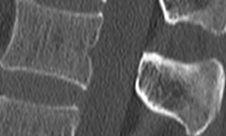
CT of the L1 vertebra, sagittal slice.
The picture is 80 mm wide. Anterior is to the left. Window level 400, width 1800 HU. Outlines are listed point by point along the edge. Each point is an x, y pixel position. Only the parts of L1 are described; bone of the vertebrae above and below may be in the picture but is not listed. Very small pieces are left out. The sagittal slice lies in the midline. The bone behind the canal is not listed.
Vertebral body of L1: outline 15,0 35,0 44,7 74,13 103,11 103,30 91,53 93,79 89,90 48,76 1,70 0,58 11,38.
- The slice cuts L1 through the vertebral body.